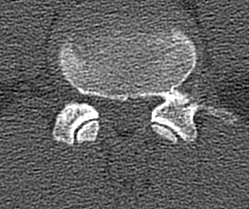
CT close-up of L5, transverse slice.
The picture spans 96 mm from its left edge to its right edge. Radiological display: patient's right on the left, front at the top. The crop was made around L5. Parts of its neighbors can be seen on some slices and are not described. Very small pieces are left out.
Of L5, the slice shows the vertebral body, the left pedicle, the left transverse process, both superior articular processes and the left lamina and pars region.